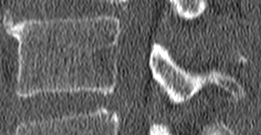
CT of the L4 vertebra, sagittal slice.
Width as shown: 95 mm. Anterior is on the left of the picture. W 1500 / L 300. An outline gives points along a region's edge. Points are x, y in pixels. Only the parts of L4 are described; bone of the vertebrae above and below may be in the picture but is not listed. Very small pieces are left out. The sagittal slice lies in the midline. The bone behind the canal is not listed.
Findings: The slice cuts L4 through the vertebral body. The body is about 28 mm high at the front, 27 mm centrally and 30 mm at the back.
Position of the vertebral body of L4: outline (4, 15) (15, 21) (117, 15) (122, 25) (117, 90) (110, 96) (76, 92) (17, 99) (16, 42) (3, 28).